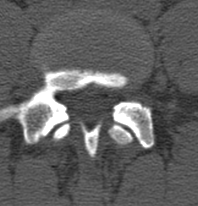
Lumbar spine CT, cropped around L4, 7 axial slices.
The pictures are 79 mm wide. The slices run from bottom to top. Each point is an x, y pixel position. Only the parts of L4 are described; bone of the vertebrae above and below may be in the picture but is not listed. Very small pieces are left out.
Image 1, axial, parts of L4: right inferior articular process of L4 at (61, 132); left inferior articular process of L4 at (118, 133).
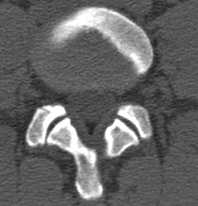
Image 2, axial, parts of L4: vertebral body of L4 at (123, 33); right lamina of L4 at (79, 151); left lamina of L4 at (114, 148); right inferior articular process of L4 at (60, 134); left inferior articular process of L4 at (127, 136); spinous process of L4 at (88, 183).
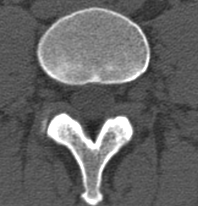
Image 3, axial, parts of L4: vertebral body of L4 at (97, 45); right lamina of L4 at (68, 132); left lamina of L4 at (117, 131); spinous process of L4 at (91, 165).
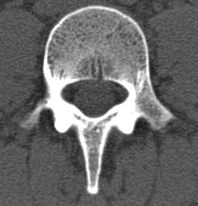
Image 4, axial, parts of L4: vertebral body of L4 at (93, 40); right pedicle of L4 at (53, 91); left pedicle of L4 at (143, 93); left transverse process of L4 at (166, 115); right lamina and pars region of L4 at (66, 115); left lamina and pars region of L4 at (124, 117); spinous process of L4 at (93, 154).
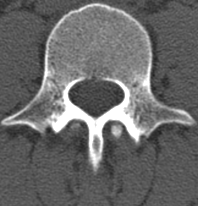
Image 5, axial, parts of L4: vertebral body of L4 at (97, 40); right pedicle of L4 at (50, 92); left pedicle of L4 at (142, 95); right transverse process of L4 at (24, 116); left transverse process of L4 at (165, 115); left superior articular process of L4 at (135, 133); right lamina and pars region of L4 at (56, 117); left lamina and pars region of L4 at (144, 117); spinous process of L4 at (95, 144).
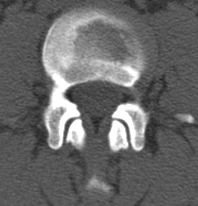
Image 6, axial, parts of L4: vertebral body of L4 at (74, 51); right pedicle of L4 at (56, 95); left transverse process of L4 at (186, 118); right superior articular process of L4 at (61, 112); left superior articular process of L4 at (133, 115); right lamina and pars region of L4 at (45, 112).
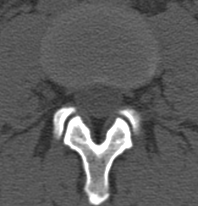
Image 7, axial, parts of L4: right superior articular process of L4 at (60, 116); left superior articular process of L4 at (133, 117).
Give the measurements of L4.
Widths on image 5: right pedicle about 11 mm, left pedicle about 11 mm. The interpedicular distance on image 5 is about 22 mm. The bony canal measures about 15 mm from front to back in the midline. The body is about 44 mm wide and 28 mm deep at mid-height.